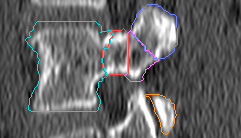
CT close-up of L4, sagittal slice, with colored outlines.
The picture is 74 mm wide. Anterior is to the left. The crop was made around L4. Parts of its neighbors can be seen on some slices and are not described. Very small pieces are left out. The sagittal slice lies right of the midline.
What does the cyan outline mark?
The vertebral body of L4.
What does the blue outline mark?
The right superior articular process of L4.
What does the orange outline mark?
The right inferior articular process of L4.
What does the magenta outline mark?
The right lamina and pars region of L4.
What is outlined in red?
The right pedicle of L4.